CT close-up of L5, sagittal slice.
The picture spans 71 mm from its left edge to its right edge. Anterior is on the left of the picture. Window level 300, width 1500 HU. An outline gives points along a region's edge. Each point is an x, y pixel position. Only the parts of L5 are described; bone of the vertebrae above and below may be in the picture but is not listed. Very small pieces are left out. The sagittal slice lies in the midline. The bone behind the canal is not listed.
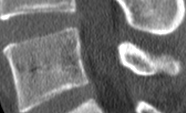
The vertebral body of L5 is at outline (71, 26) (80, 29) (89, 84) (19, 112) (4, 47) (26, 38) (57, 34).
Of L5, the slice shows the vertebral body. The bony canal measures about 14 mm from front to back in the midline.